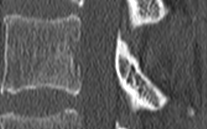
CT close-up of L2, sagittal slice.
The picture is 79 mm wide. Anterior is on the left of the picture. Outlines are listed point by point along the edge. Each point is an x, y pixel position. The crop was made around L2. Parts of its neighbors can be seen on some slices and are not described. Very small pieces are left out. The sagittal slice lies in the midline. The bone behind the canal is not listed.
Of L2, the slice shows the vertebral body. The body is about 30 mm high at the front, 26 mm centrally and 32 mm at the back. The bony canal measures about 13 mm from front to back in the midline.
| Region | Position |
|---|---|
| vertebral body of L2 | outline 76,14 83,20 76,57 83,84 79,97 61,89 2,95 4,16 55,20 |